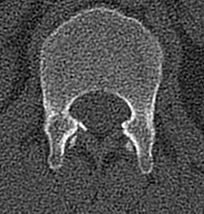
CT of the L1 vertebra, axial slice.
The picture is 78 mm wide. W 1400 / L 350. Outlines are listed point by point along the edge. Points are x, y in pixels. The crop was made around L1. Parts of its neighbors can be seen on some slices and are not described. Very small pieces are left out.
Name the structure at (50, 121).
The right lamina and pars region of L1.
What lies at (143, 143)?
The left superior articular process of L1.
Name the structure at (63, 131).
The right superior articular process of L1.
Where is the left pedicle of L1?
Outline 140,107 154,107 153,119 131,116 130,108.